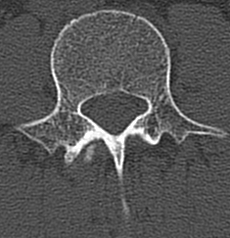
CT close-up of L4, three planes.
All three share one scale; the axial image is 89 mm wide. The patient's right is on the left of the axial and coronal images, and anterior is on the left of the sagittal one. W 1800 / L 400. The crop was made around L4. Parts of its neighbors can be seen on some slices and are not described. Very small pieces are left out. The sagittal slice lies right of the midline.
Image 1, axial, parts of L4: the vertebral body, both pedicles, both transverse processes, both laminae with the pars regions and the spinous process.
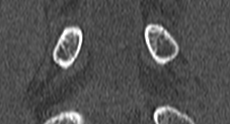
Image 2, coronal, parts of L4: both pedicles.
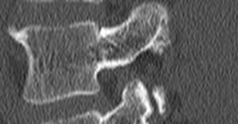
Image 3, sagittal, parts of L4: the vertebral body, the right pedicle, the right superior articular process, the right lamina and pars region and the right inferior articular process.
Widths on image 1: right pedicle about 10 mm, left pedicle about 11 mm. The interpedicular distance on image 1 is about 24 mm. Midline anteroposterior diameter of the bony canal: about 16 mm.